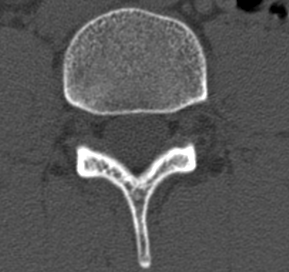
Lumbar spine CT, cropped around L4, axial slice.
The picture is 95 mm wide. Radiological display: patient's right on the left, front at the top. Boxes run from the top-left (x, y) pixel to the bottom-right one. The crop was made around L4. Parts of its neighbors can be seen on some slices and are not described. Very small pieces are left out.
{"vertebral body of L4": "box (62, 7) to (209, 117)", "right lamina of L4": "box (75, 144) to (139, 198)", "left lamina of L4": "box (139, 142) to (198, 203)", "spinous process of L4": "box (124, 196) to (153, 270)"}
The slice cuts L4 through the vertebral body, both laminae and the spinous process.